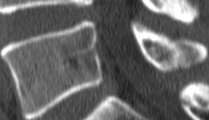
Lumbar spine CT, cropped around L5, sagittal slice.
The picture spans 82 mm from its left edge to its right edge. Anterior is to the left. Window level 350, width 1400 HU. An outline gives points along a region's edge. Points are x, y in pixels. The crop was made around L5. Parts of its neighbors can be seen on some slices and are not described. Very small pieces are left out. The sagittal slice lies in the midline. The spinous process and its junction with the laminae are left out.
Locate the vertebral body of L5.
Outline (80, 19) (95, 22) (98, 29) (95, 55) (90, 56) (99, 58) (104, 76) (101, 85) (67, 96) (39, 119) (24, 119) (10, 67) (0, 58) (1, 48) (46, 32) (70, 30).
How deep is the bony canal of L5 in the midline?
Midline anteroposterior diameter of the bony canal: about 16 mm.